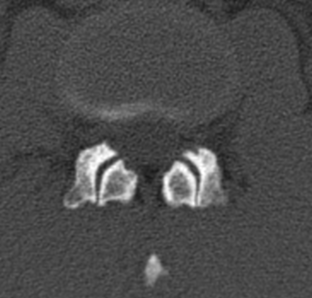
CT close-up of L2, axial slice.
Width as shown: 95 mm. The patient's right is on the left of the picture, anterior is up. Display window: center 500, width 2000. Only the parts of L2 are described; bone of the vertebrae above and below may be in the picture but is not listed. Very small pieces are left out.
Of L2, the slice shows both laminae, both inferior articular processes and the spinous process.